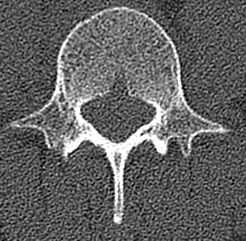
CT close-up of L4, transverse slice.
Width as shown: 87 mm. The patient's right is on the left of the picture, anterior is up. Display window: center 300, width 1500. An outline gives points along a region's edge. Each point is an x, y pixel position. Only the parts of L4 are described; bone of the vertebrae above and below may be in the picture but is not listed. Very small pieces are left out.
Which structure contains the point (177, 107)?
The left pedicle of L4.
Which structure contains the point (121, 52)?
The vertebral body of L4.
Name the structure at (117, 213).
The spinous process of L4.
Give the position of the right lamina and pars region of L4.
Outline (84, 118) (103, 135) (118, 142) (118, 167) (110, 166) (104, 153) (89, 142) (68, 157) (46, 147) (41, 130) (47, 119).
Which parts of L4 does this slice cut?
The vertebral body, both pedicles, both transverse processes, both laminae with the pars regions and the spinous process.
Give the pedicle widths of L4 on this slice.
Widths on this slice: right pedicle about 12 mm, left pedicle about 11 mm.